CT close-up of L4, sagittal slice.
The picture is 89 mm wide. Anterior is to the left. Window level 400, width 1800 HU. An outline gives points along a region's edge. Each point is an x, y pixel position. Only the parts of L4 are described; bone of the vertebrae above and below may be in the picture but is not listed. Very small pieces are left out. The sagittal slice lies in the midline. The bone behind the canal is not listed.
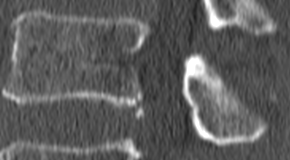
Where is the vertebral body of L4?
Outline (37, 8) (139, 15) (150, 24) (136, 59) (142, 116) (106, 103) (19, 107) (1, 96) (11, 68) (10, 22).
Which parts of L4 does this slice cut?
The vertebral body.
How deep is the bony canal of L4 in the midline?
Midline anteroposterior diameter of the bony canal: about 13 mm.